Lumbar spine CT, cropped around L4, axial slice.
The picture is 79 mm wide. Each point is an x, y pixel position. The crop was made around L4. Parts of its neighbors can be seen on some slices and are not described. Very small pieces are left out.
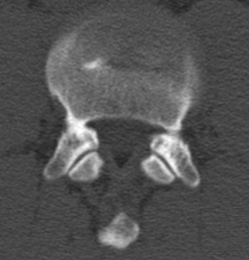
The slice cuts L4 through the vertebral body, both pedicles, both superior articular processes and both laminae with the pars regions. Widths on this slice: right pedicle about 7 mm, left pedicle about 5 mm.
Vertebral body of L4: (83, 85).
Right pedicle of L4: (75, 125).
The left pedicle of L4 is at (172, 127).
Right superior articular process of L4: (83, 143).
Left superior articular process of L4: (179, 160).
The right lamina and pars region of L4 is at (59, 143).
Left lamina and pars region of L4: (182, 142).